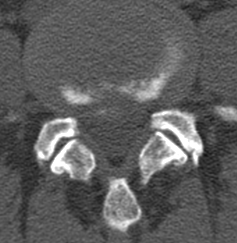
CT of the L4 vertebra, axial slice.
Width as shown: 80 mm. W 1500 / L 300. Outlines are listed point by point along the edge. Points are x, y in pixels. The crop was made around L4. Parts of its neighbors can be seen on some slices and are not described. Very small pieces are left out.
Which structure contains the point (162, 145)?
The left inferior articular process of L4.
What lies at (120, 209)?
The spinous process of L4.
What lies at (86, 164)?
The right lamina of L4.
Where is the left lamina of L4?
Outline 117,177 124,177 133,192 117,191; outline 148,142 166,167 157,173 148,184 141,186 138,154.